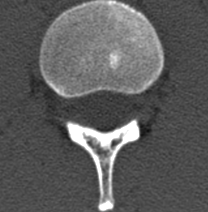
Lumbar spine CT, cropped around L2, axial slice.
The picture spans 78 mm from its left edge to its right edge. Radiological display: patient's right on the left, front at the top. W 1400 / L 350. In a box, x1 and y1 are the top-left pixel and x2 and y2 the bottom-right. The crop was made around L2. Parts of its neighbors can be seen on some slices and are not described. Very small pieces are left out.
The slice cuts L2 through the vertebral body, both laminae and the spinous process.
The vertebral body of L2 is at box x1=39 y1=0 x2=166 y2=99.
Position of the right lamina of L2: box x1=65 y1=121 x2=104 y2=153.
The left lamina of L2 is at box x1=103 y1=119 x2=141 y2=152.
The spinous process of L2 is at box x1=89 y1=151 x2=118 y2=211.